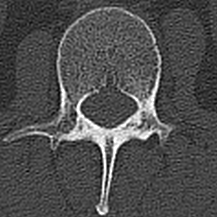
CT of the L2 vertebra, axial slice.
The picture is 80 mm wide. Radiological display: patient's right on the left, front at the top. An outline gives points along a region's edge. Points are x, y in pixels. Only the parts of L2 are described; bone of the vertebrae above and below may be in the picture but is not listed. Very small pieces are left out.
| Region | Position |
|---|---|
| vertebral body of L2 | outline 108,5 139,14 156,34 163,65 154,99 134,102 102,93 83,102 60,95 55,63 62,33 81,14 |
| right pedicle of L2 | outline 61,96 81,102 83,114 71,116 58,114 |
| left pedicle of L2 | outline 155,98 158,116 138,117 132,115 137,108 135,102 |
| right transverse process of L2 | outline 32,123 43,123 43,137 26,137 8,143 2,140 6,133 13,129 |
| right lamina and pars region of L2 | outline 57,115 85,115 108,127 108,147 100,149 90,140 82,140 64,142 57,150 51,150 49,141 43,137 43,123 |
| left lamina and pars region of L2 | outline 131,115 160,117 171,125 172,131 168,140 161,146 157,136 154,135 148,141 134,138 119,150 108,147 108,128 121,123 |
| spinous process of L2 | outline 106,147 118,150 110,189 110,212 100,216 95,205 99,200 102,174 100,149 |
The slice cuts L2 through the vertebral body, both pedicles, the right transverse process, both laminae with the pars regions and the spinous process.